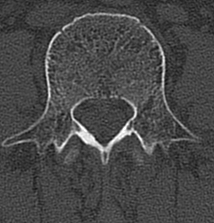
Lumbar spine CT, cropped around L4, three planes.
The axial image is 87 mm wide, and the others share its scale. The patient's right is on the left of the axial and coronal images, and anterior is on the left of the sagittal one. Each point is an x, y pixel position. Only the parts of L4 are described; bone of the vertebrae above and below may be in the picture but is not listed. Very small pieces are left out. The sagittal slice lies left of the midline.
Image 1, axial, parts of L4: vertebral body of L4 at (108, 55); right pedicle of L4 at (53, 113); left pedicle of L4 at (158, 108); right transverse process of L4 at (27, 134); left transverse process of L4 at (180, 134); right superior articular process of L4 at (59, 147); left superior articular process of L4 at (150, 149); right lamina and pars region of L4 at (46, 135); left lamina and pars region of L4 at (159, 131).
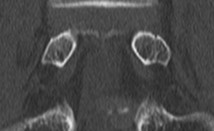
Image 2, coronal, parts of L4: right pedicle of L4 at (59, 49); left pedicle of L4 at (149, 47).
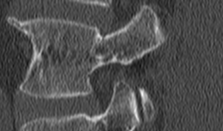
Image 3, sagittal, parts of L4: vertebral body of L4 at (64, 53); left pedicle of L4 at (109, 51); left superior articular process of L4 at (144, 30); left lamina and pars region of L4 at (128, 52); left inferior articular process of L4 at (148, 105).
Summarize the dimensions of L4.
On image 1 the right pedicle is about 12 mm wide and the left pedicle about 14 mm. The interpedicular distance on image 1 is about 24 mm. Midline anteroposterior diameter of the bony canal: about 17 mm.